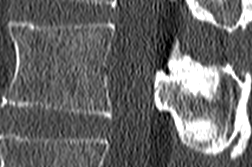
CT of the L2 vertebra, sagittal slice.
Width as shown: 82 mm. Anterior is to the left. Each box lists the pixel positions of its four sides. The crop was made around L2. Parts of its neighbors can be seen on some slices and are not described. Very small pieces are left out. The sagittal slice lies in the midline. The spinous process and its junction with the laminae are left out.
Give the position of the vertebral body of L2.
Box left=0, top=20, right=117, bottom=119.
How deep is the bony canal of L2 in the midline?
The bony canal measures about 15 mm from front to back in the midline.